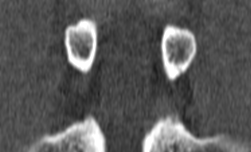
CT close-up of L3, coronal slice.
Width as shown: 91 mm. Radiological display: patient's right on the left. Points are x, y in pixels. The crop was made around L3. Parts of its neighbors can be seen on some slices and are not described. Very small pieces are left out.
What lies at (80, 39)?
The right pedicle of L3.
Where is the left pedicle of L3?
(178, 46).
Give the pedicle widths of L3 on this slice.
On this slice the right pedicle is about 13 mm wide and the left pedicle about 14 mm.